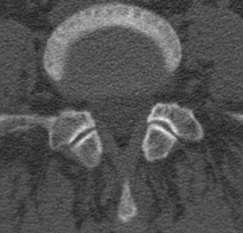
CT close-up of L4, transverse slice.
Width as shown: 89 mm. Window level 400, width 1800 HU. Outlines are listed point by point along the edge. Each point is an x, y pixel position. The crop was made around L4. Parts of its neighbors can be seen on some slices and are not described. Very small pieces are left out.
{"vertebral body of L4": "outline 110,2 136,5 169,21 183,47 183,58 177,69 166,74 157,49 142,35 129,30 111,29 87,35 76,42 67,65 66,79 61,83 54,81 42,66 42,55 52,31 69,15 95,4", "right lamina of L4": "outline 100,136 105,148 102,154 101,162 97,167 88,170 82,163 87,161 98,151", "left lamina of L4": "outline 145,133 157,149 167,156 165,159 151,162 145,160 140,146", "right inferior articular process of L4": "outline 94,128 100,135 98,152 81,164 69,150 77,140", "left inferior articular process of L4": "outline 150,124 159,124 176,135 177,144 168,156 160,153 147,137 145,132"}
The slice cuts L4 through the vertebral body, both laminae and both inferior articular processes.